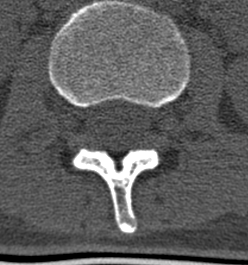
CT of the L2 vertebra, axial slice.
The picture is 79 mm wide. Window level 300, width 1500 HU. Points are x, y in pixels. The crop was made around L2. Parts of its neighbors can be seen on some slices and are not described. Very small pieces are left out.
- Of L2, the slice shows the vertebral body, both laminae and the spinous process.
Vertebral body of L2: (110, 50).
The right lamina of L2 is at (99, 162).
Position of the left lamina of L2: (136, 161).
Position of the spinous process of L2: (125, 218).